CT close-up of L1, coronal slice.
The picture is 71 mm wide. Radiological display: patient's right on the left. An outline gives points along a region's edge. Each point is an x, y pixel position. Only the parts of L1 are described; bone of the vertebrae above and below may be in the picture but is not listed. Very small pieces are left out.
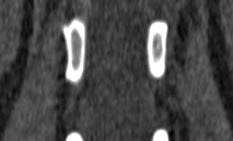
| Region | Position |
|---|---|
| right pedicle of L1 | outline 72,21 86,34 85,70 77,83 67,81 65,76 67,52 62,28 |
| left pedicle of L1 | outline 152,22 166,22 168,26 166,68 161,78 154,78 148,70 147,33 |
The slice cuts L1 through both pedicles. On this slice the right pedicle is about 7 mm wide and the left pedicle about 6 mm. On this slice the pedicles lie about 19 mm apart.